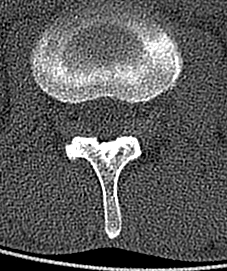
Lumbar spine CT, cropped around L2, transverse slice.
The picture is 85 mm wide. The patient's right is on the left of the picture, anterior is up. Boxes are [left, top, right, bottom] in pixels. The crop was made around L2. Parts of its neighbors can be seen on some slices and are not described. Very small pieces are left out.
- The slice cuts L2 through the vertebral body, both laminae and the spinous process.
Position of the vertebral body of L2: box [28, 10, 183, 104].
The right lamina of L2 is at box [64, 136, 109, 168].
Left lamina of L2: box [108, 136, 142, 169].
Spinous process of L2: box [93, 166, 123, 240].